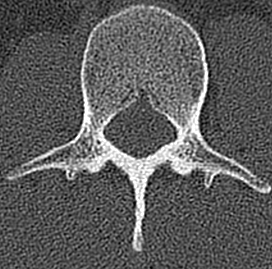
CT of the L2 vertebra, transverse slice.
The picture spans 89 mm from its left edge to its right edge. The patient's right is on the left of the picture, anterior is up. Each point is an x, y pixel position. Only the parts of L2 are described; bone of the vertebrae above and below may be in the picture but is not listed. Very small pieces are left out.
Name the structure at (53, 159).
The right transverse process of L2.
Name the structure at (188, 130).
The left pedicle of L2.
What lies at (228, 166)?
The left transverse process of L2.
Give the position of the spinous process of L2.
(139, 186).